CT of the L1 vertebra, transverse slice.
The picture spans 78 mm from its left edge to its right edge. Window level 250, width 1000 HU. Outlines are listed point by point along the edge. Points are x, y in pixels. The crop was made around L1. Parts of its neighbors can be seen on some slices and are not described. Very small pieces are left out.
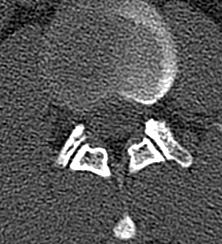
- Parts of L1 on this slice: both laminae, both inferior articular processes and the spinous process.
Right lamina of L1: outline (89, 145) (103, 146) (109, 152) (109, 166) (112, 173) (109, 178) (105, 179) (93, 173) (79, 170).
Left lamina of L1: outline (131, 143) (139, 143) (150, 163) (136, 174) (129, 172) (127, 148).
The right inferior articular process of L1 is at outline (85, 143) (89, 145) (80, 169) (77, 171) (70, 170) (72, 158) (77, 150).
Left inferior articular process of L1: outline (143, 138) (149, 138) (156, 145) (164, 156) (163, 162) (150, 164) (139, 144).
Spinous process of L1: outline (125, 213) (134, 221) (136, 233) (129, 240) (120, 240) (115, 237) (112, 229).